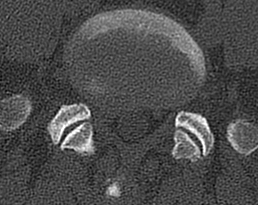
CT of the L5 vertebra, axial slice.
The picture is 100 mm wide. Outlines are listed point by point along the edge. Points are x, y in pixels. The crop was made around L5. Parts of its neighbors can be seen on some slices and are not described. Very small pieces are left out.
Of L5, the slice shows the vertebral body, both laminae and both inferior articular processes.
Vertebral body of L5: outline (122, 10) (148, 10) (180, 24) (205, 55) (203, 79) (198, 80) (190, 64) (171, 50) (121, 42) (87, 45) (76, 37) (81, 25) (93, 16).
Right lamina of L5: outline (92, 137) (94, 145) (94, 154) (92, 156) (79, 155) (73, 148).
The left lamina of L5 is at outline (175, 145) (180, 147) (182, 151) (185, 153) (185, 156) (188, 157) (186, 159) (185, 158) (176, 159) (172, 156).
Right inferior articular process of L5: outline (87, 122) (92, 125) (92, 137) (72, 149) (61, 150) (61, 143) (69, 132).
Position of the left inferior articular process of L5: outline (177, 130) (186, 131) (193, 141) (195, 137) (195, 142) (200, 148) (200, 158) (196, 163) (185, 157) (185, 154) (177, 145) (174, 145) (176, 142) (173, 136) (174, 131).